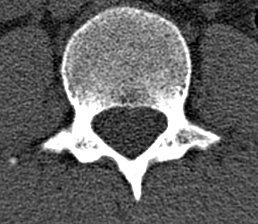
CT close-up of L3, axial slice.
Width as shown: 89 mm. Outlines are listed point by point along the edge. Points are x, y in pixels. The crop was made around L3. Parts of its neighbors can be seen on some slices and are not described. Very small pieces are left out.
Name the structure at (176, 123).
The left pedicle of L3.
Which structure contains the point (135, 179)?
The spinous process of L3.
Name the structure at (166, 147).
The left lamina and pars region of L3.
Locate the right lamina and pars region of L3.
Outline (77, 134) (82, 136) (97, 134) (121, 154) (133, 159) (134, 171) (119, 168) (108, 157) (103, 157) (94, 163) (82, 164) (66, 151) (61, 154) (51, 154) (48, 151) (48, 140) (54, 135) (75, 136).
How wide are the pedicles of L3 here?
Widths on this slice: right pedicle about 7 mm, left pedicle about 7 mm.